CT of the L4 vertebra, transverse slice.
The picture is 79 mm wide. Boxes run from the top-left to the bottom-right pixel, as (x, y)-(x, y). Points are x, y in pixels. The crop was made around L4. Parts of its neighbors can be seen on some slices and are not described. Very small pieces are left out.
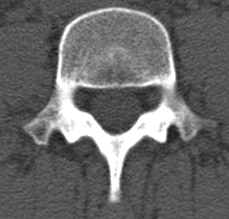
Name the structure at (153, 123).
The left lamina and pars region of L4.
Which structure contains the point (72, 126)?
The right lamina and pars region of L4.
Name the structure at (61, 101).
The right pedicle of L4.
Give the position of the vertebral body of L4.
Box (56, 6)-(176, 89).
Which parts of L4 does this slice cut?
The vertebral body, both pedicles, both transverse processes, both laminae with the pars regions and the spinous process.